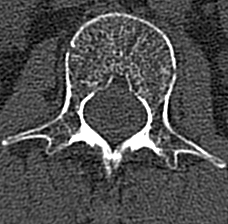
CT close-up of L2, transverse slice.
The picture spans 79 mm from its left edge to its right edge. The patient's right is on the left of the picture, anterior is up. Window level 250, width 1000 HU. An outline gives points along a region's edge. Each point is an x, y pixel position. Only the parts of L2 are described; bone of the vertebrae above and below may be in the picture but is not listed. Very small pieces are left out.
Findings: Parts of L2 on this slice: the vertebral body, both pedicles, both transverse processes, both laminae with the pars regions and the spinous process. Width of the right pedicle on this slice: about 5 mm.
Position of the vertebral body of L2: outline 113,10 156,23 173,41 179,78 170,104 66,87 63,59 74,33 97,12.
Position of the right pedicle of L2: outline 67,87 81,92 83,97 87,94 92,96 84,108 83,119 55,119 63,104.
Left pedicle of L2: outline 143,102 152,105 169,102 171,128 147,125 147,114.
Position of the right transverse process of L2: outline 45,123 49,123 46,139 28,139 6,147 1,145 2,140 10,135 31,130.
Left transverse process of L2: outline 178,135 199,145 211,155 219,158 226,166 219,168 198,155 179,153.
Right lamina and pars region of L2: outline 84,118 108,142 112,150 110,161 102,159 99,148 92,148 83,142 46,153 47,127 53,119.
Position of the left lamina and pars region of L2: outline 146,124 172,128 178,134 178,164 175,166 167,157 158,156 147,148 137,151 128,149 121,161 111,162 111,151.
The spinous process of L2 is at outline 104,160 112,163 120,161 111,180 106,177 103,167.